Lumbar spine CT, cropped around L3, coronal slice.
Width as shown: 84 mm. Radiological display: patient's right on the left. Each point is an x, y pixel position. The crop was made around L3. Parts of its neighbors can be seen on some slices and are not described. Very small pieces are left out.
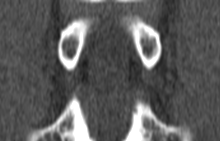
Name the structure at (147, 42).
The left pedicle of L3.
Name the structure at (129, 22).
The vertebral body of L3.
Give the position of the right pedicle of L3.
(72, 39).
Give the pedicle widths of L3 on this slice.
On this slice the right pedicle is about 10 mm wide and the left pedicle about 11 mm.